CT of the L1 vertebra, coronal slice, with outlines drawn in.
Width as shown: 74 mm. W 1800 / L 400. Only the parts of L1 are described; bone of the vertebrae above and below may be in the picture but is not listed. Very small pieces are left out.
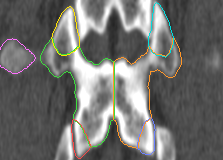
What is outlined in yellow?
The right superior articular process of L1.
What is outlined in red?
The right inferior articular process of L1.
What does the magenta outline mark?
The right transverse process of L1.
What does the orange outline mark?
The left lamina and pars region of L1.
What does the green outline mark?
The right lamina and pars region of L1.
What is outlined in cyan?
The left superior articular process of L1.
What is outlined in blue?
The left inferior articular process of L1.